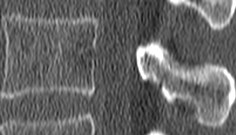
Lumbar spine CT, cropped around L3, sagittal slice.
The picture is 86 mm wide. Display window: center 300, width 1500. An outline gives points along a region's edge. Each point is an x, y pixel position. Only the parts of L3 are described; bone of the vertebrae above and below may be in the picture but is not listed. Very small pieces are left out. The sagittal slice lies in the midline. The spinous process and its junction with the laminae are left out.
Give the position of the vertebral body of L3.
Outline 13,13 45,21 85,15 97,18 99,38 92,53 97,80 94,96 55,91 27,93 10,101 0,98 5,70 1,19.
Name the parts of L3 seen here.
The vertebral body.
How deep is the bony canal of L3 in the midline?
The bony canal measures about 15 mm from front to back in the midline.